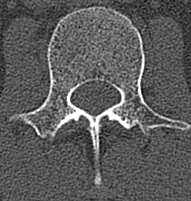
CT of the L2 vertebra, three planes.
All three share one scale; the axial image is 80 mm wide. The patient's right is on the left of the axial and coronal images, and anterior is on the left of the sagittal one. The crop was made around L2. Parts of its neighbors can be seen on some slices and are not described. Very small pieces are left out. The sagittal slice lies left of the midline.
Image 1, axial, parts of L2: the vertebral body, both pedicles, both transverse processes, the right superior articular process, both laminae with the pars regions and the spinous process.
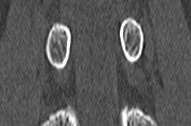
Image 2, coronal, parts of L2: both pedicles.
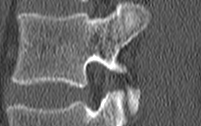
Image 3, sagittal, parts of L2: the vertebral body, the left pedicle, the left superior articular process, the left lamina and pars region and the left inferior articular process.
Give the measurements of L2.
Widths on image 1: right pedicle about 10 mm, left pedicle about 10 mm. On image 1 the pedicles lie about 20 mm apart. The bony canal measures about 13 mm from front to back in the midline.